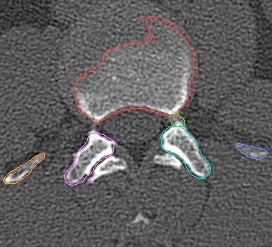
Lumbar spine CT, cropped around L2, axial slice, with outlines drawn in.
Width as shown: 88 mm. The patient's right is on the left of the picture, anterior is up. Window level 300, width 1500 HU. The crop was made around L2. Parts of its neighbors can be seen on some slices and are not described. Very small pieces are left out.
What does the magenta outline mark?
The right superior articular process of L2.
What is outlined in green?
The left pedicle of L2.
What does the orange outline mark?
The right transverse process of L2.
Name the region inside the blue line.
The left transverse process of L2.
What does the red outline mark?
The vertebral body of L2.
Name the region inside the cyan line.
The left superior articular process of L2.